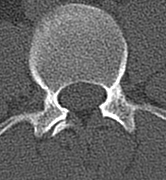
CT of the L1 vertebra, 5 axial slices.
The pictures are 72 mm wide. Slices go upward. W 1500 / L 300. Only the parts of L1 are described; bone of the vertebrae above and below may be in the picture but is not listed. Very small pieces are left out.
Image 1, axial, parts of L1: the right inferior articular process.
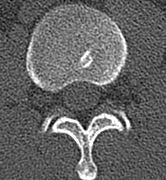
Image 2, axial, parts of L1: the vertebral body, both laminae, the left inferior articular process and the spinous process.
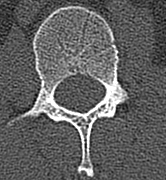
Image 3, axial, parts of L1: the vertebral body, both pedicles, both laminae with the pars regions and the spinous process.
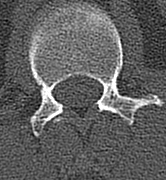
Image 4, axial, parts of L1: the vertebral body, both pedicles, the left transverse process, both superior articular processes and both laminae with the pars regions.
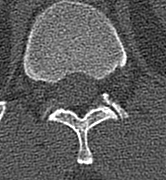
Image 5, axial, parts of L1: the left superior articular process.
On image 3 the left pedicle is about 7 mm wide. Midline anteroposterior diameter of the bony canal: about 15 mm. The vertebral body measures about 38 mm across at its waist and 31 mm from front to back.